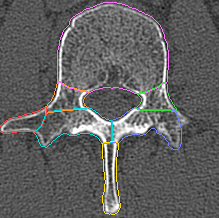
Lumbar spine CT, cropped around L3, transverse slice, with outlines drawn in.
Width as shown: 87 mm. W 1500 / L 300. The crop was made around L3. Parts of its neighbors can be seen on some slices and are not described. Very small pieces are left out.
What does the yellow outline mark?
The spinous process of L3.
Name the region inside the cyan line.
The right lamina and pars region of L3.
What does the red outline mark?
The right transverse process of L3.
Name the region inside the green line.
The left pedicle of L3.
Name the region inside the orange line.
The right pedicle of L3.
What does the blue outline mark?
The left lamina and pars region of L3.
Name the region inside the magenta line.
The vertebral body of L3.